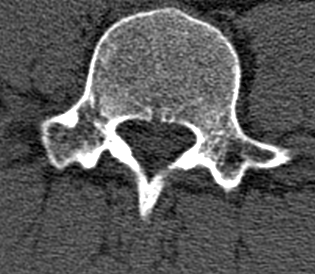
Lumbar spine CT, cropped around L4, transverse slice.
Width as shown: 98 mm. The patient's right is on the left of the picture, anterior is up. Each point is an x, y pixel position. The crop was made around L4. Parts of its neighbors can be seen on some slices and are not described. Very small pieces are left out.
The vertebral body of L4 is at (163, 65).
Position of the right pedicle of L4: (88, 115).
Left pedicle of L4: (226, 133).
Position of the right transverse process of L4: (44, 131).
Left transverse process of L4: (261, 154).
The left superior articular process of L4 is at (226, 185).
Position of the right lamina and pars region of L4: (66, 148).
Left lamina and pars region of L4, in 2 parts: (156, 182); (221, 164).
Spinous process of L4: (145, 205).
- The slice cuts L4 through the vertebral body, both pedicles, both transverse processes, the left superior articular process, both laminae with the pars regions and the spinous process.
- On this slice the left pedicle is about 15 mm wide.